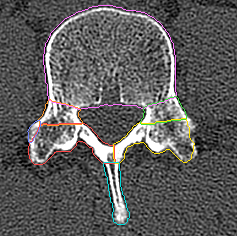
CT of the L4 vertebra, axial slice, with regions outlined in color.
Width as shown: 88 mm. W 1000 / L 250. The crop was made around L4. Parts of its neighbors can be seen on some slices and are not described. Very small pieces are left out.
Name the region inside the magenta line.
The vertebral body of L4.
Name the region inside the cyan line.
The spinous process of L4.
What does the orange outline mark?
The right pedicle of L4.
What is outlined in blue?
The right transverse process of L4.
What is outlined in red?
The right lamina and pars region of L4.
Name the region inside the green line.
The left pedicle of L4.
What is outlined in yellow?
The left lamina and pars region of L4.